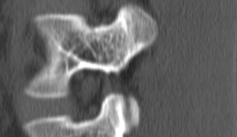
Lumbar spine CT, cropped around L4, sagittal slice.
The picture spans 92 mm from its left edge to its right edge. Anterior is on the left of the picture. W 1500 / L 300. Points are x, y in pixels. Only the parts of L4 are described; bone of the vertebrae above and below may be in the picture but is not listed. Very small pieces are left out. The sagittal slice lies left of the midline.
The slice cuts L4 through the vertebral body, the left pedicle, the left superior articular process, the left lamina and pars region and the left inferior articular process.
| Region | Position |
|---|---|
| vertebral body of L4 | (63, 34) |
| left pedicle of L4 | (93, 53) |
| left superior articular process of L4 | (134, 22) |
| left lamina and pars region of L4 | (119, 51) |
| left inferior articular process of L4 | (134, 107) |